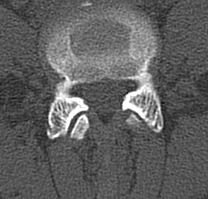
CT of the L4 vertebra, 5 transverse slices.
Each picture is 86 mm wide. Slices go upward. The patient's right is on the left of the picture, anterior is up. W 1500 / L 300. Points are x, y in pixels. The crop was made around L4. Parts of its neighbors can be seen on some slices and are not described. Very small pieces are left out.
Image 1, axial, parts of L4: right lamina of L4 at (87, 126); right inferior articular process of L4 at (77, 130); left inferior articular process of L4 at (133, 120).
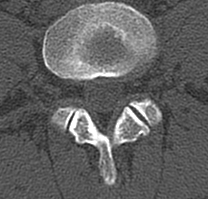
Image 2, axial, parts of L4: vertebral body of L4 at (111, 39); right lamina of L4 at (87, 133); left lamina of L4 at (123, 133); right inferior articular process of L4 at (78, 116); left inferior articular process of L4 at (130, 117); spinous process of L4 at (107, 166).
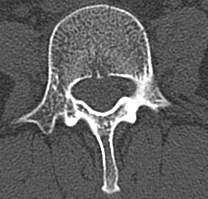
Image 3, axial, parts of L4: vertebral body of L4 at (99, 41); right pedicle of L4 at (54, 94); left pedicle of L4 at (147, 88); right transverse process of L4 at (35, 116); right lamina and pars region of L4 at (71, 113); left lamina and pars region of L4 at (124, 110); spinous process of L4 at (105, 142).
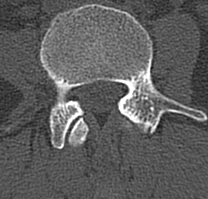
Image 4, axial, parts of L4: vertebral body of L4 at (90, 42); right pedicle of L4 at (61, 95); left pedicle of L4 at (146, 89); left transverse process of L4 at (171, 106); right superior articular process of L4 at (61, 116); left superior articular process of L4 at (143, 117); left lamina and pars region of L4 at (151, 103).
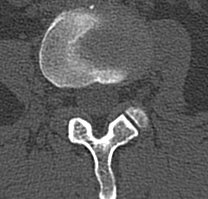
Image 5, axial, parts of L4: left superior articular process of L4 at (138, 115).
On image 3 the right pedicle is about 10 mm wide and the left pedicle about 8 mm. On image 3 the pedicles lie about 26 mm apart. The bony canal measures about 13 mm from front to back in the midline. The body is about 45 mm wide and 32 mm deep at mid-height.